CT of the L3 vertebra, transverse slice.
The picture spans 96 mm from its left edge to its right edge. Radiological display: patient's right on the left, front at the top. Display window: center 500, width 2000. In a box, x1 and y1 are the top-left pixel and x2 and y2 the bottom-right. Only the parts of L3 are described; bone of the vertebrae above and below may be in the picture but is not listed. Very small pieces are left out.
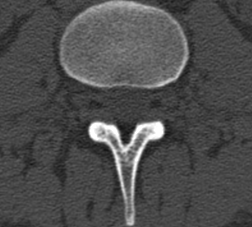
Vertebral body of L3: box x1=57 y1=0 x2=190 y2=89.
The right lamina of L3 is at box x1=87 y1=120 x2=128 y2=158.
The left lamina of L3 is at box x1=128 y1=120 x2=166 y2=157.
Position of the spinous process of L3: box x1=114 y1=157 x2=141 y2=226.
- Parts of L3 on this slice: the vertebral body, both laminae and the spinous process.